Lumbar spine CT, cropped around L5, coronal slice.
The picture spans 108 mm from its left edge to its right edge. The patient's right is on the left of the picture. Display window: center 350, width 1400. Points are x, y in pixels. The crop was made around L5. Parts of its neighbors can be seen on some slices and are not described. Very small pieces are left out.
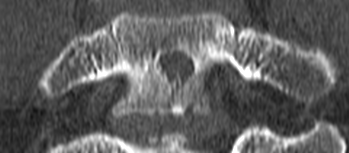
The slice cuts L5 through the vertebral body, both pedicles and both transverse processes.
The vertebral body of L5 is at (138, 44).
Position of the right pedicle of L5: (86, 54).
The left pedicle of L5 is at (258, 57).
The right transverse process of L5 is at (51, 80).
The left transverse process of L5 is at (312, 71).